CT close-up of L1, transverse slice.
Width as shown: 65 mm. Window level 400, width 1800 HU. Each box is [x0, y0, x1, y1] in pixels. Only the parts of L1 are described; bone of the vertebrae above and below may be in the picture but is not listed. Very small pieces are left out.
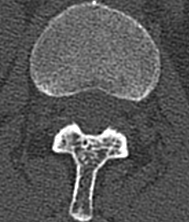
Findings: Of L1, the slice shows the vertebral body, both laminae and the spinous process.
The vertebral body of L1 is at box [29, 0, 162, 102].
Position of the right lamina of L1: box [52, 124, 89, 159].
The left lamina of L1 is at box [87, 126, 129, 164].
Spinous process of L1: box [69, 158, 104, 221].